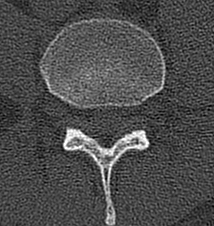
CT of the L4 vertebra, axial slice.
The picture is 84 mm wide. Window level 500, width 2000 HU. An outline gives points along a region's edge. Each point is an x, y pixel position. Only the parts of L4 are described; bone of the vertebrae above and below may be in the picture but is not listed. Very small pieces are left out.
Of L4, the slice shows the vertebral body, both laminae and the spinous process.
The vertebral body of L4 is at outline 108,14 139,22 157,39 170,69 165,89 132,109 78,110 61,103 37,73 40,52 64,23.
Position of the right lamina of L4: outline 67,127 81,129 108,147 108,160 90,159 81,151 66,152 62,142.
Left lamina of L4: outline 139,129 146,130 151,143 146,151 130,151 120,159 108,160 108,147 123,134.
Spinous process of L4: outline 93,159 119,159 113,169 112,175 112,192 117,210 117,224 115,225 106,225 104,222 105,201 100,175.